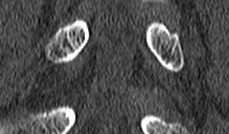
CT of the L4 vertebra, coronal slice.
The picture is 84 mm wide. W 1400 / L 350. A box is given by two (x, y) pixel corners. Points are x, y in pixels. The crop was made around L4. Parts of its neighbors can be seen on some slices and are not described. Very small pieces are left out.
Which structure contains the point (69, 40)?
The right pedicle of L4.
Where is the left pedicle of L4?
Box (146, 22)-(185, 72).
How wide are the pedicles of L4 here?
Widths on this slice: right pedicle about 13 mm, left pedicle about 12 mm.